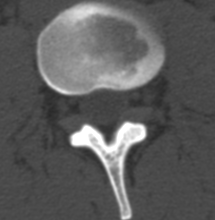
Lumbar spine CT, cropped around L3, transverse slice.
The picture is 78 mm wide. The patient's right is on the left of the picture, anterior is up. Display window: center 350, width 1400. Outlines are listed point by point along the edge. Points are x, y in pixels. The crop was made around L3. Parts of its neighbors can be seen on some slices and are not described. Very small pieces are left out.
Position of the vertebral body of L3: outline 85,0 119,7 157,35 165,63 149,84 86,97 62,96 45,84 36,68 36,35 60,10, with a gap at outline 112,18 125,19 137,27 136,36 145,44 146,51 136,63 123,64 117,61 122,53 113,52 112,43 103,39 102,26 106,26 107,19.
Right lamina of L3: outline 84,124 98,129 105,141 108,144 110,143 113,161 102,163 90,149 76,148 70,145 70,135.
Left lamina of L3: outline 125,121 144,124 147,128 147,137 144,141 129,149 124,161 114,161 110,143 114,139 117,129.
Position of the spinous process of L3: outline 113,160 124,161 125,182 133,210 131,219 120,219 117,204 103,166 103,162.
Findings: The slice cuts L3 through the vertebral body, both laminae and the spinous process.